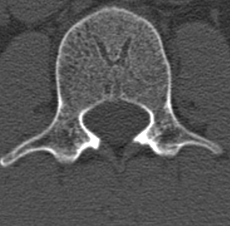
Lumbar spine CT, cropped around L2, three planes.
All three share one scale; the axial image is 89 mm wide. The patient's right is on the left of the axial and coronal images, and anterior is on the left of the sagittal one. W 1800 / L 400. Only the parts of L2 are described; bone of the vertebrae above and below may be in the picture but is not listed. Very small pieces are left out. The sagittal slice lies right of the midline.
Image 1, axial, parts of L2: the vertebral body, both pedicles, both transverse processes, the right superior articular process and both laminae with the pars regions.
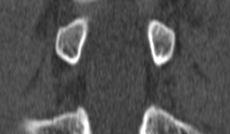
Image 2, coronal, parts of L2: the vertebral body and both pedicles.
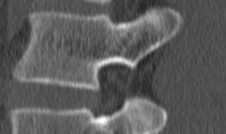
Image 3, sagittal, parts of L2: the vertebral body, the right pedicle, the right superior articular process and the right lamina and pars region.
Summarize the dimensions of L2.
On image 1 the right pedicle is about 12 mm wide and the left pedicle about 10 mm. On image 1 the pedicles lie about 24 mm apart.